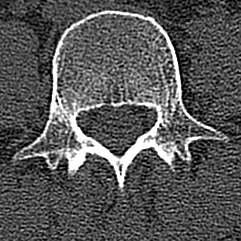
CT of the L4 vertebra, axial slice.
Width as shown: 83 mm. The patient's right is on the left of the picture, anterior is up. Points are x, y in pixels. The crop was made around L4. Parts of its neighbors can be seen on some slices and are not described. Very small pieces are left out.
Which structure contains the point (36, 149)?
The right transverse process of L4.
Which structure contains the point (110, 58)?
The vertebral body of L4.
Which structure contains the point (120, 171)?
The spinous process of L4.
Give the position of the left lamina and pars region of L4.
(167, 142).
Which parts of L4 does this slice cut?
The vertebral body, both pedicles, both transverse processes, both laminae with the pars regions and the spinous process.
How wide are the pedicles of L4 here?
On this slice the right pedicle is about 11 mm wide and the left pedicle about 10 mm.